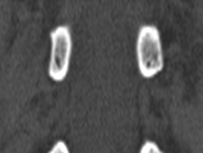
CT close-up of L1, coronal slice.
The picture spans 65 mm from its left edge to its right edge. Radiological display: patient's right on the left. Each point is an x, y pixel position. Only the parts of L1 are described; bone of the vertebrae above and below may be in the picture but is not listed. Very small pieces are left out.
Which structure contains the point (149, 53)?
The left pedicle of L1.
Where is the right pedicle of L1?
(60, 53).
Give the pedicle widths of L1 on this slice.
On this slice the right pedicle is about 7 mm wide and the left pedicle about 9 mm.